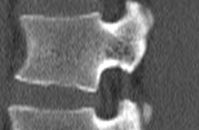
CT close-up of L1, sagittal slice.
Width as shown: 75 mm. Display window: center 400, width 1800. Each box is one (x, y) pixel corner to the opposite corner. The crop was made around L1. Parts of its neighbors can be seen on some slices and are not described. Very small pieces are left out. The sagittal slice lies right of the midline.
The slice cuts L1 through the vertebral body, the right pedicle, the right superior articular process, the right lamina and pars region and the right inferior articular process.
Vertebral body of L1: box (14, 12) to (105, 94).
Right pedicle of L1: box (98, 23) to (116, 74).
Position of the right superior articular process of L1: box (112, 0) to (154, 40).
Right lamina and pars region of L1: box (113, 28) to (147, 73).
Right inferior articular process of L1: box (142, 102) to (151, 121).